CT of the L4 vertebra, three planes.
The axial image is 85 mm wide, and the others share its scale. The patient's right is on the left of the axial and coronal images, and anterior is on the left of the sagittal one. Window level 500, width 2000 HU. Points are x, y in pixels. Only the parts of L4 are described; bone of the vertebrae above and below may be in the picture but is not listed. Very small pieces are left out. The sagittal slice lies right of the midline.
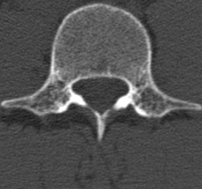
Image 1, axial, parts of L4: vertebral body of L4 at (98, 40); right pedicle of L4 at (57, 82); left pedicle of L4 at (140, 83); right transverse process of L4 at (29, 102); left transverse process of L4 at (172, 104); right lamina and pars region of L4 at (47, 104); left lamina and pars region of L4 at (149, 106); spinous process of L4 at (100, 132).
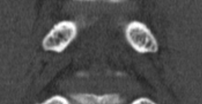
Image 2, coronal, parts of L4: right pedicle of L4 at (63, 33); left pedicle of L4 at (139, 37).
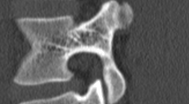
Image 3, sagittal, parts of L4: vertebral body of L4 at (46, 61); right pedicle of L4 at (81, 40); right superior articular process of L4 at (110, 18); right lamina and pars region of L4 at (103, 41); right inferior articular process of L4 at (116, 84).
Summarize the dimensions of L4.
Summary: On image 1 the right pedicle is about 12 mm wide and the left pedicle about 11 mm. On image 1 the pedicles lie about 22 mm apart. Midline anteroposterior diameter of the bony canal: about 14 mm.